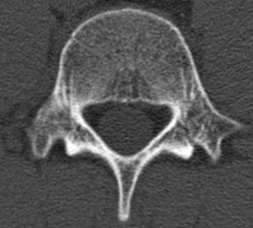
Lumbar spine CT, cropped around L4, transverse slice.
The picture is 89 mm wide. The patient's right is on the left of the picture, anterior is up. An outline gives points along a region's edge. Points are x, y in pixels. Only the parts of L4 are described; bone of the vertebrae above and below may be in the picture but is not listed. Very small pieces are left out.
- Of L4, the slice shows the vertebral body, both pedicles, both transverse processes, both laminae with the pars regions and the spinous process.
- The interpedicular distance on this slice is about 30 mm.
Vertebral body of L4: outline (119, 6) (170, 18) (191, 43) (204, 84) (157, 108) (100, 104) (53, 83) (59, 50) (76, 25).
Right pedicle of L4: outline (56, 82) (76, 94) (98, 102) (84, 110) (90, 123) (95, 127) (37, 127) (35, 119) (38, 109).
Left pedicle of L4: outline (204, 81) (210, 98) (221, 111) (216, 116) (214, 123) (216, 126) (162, 127) (171, 117) (171, 112) (167, 108) (159, 106) (192, 92).
The right transverse process of L4 is at outline (35, 120) (38, 123) (37, 132) (35, 137) (29, 139) (24, 125).
Left transverse process of L4: outline (222, 112) (251, 131) (237, 132) (222, 139) (214, 124) (216, 115).
Position of the right lamina and pars region of L4: outline (37, 127) (95, 127) (112, 147) (128, 155) (127, 175) (116, 179) (108, 164) (94, 154) (67, 157) (60, 141) (45, 158) (36, 159) (30, 139) (35, 136).
Left lamina and pars region of L4: outline (162, 127) (215, 127) (223, 139) (221, 157) (212, 162) (201, 147) (197, 147) (194, 158) (189, 160) (165, 154) (158, 157) (139, 181) (127, 175) (128, 155) (135, 153).
The spinous process of L4 is at outline (123, 175) (137, 177) (139, 181) (133, 195) (130, 220) (122, 223) (117, 214) (119, 211) (117, 202) (119, 184) (117, 179).